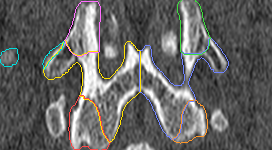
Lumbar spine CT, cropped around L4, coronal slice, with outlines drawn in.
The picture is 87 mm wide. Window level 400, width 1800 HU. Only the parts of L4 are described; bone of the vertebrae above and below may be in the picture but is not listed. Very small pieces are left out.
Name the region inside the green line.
The left superior articular process of L4.
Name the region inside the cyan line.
The right transverse process of L4.
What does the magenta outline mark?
The right superior articular process of L4.
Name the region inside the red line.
The right inferior articular process of L4.
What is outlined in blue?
The left lamina and pars region of L4.
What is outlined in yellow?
The right lamina and pars region of L4.
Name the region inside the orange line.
The left inferior articular process of L4.